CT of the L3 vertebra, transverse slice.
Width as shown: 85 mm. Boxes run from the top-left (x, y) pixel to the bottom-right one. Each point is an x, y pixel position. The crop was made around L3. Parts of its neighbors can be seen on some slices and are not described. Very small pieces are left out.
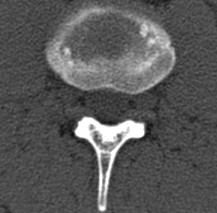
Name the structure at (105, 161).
The spinous process of L3.
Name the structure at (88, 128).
The right lamina of L3.
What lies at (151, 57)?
The vertebral body of L3.
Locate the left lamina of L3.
Box (107, 119) to (146, 153).
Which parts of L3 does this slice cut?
The vertebral body, both laminae and the spinous process.